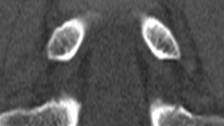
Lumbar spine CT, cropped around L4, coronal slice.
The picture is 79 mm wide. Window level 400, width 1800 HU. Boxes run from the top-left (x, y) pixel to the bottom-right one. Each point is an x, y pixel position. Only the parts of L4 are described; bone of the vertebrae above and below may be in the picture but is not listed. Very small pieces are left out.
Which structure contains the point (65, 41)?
The right pedicle of L4.
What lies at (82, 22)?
The vertebral body of L4.
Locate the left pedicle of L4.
Box (140, 18) to (180, 60).
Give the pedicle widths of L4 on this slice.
On this slice the right pedicle is about 11 mm wide and the left pedicle about 10 mm.